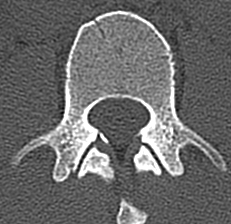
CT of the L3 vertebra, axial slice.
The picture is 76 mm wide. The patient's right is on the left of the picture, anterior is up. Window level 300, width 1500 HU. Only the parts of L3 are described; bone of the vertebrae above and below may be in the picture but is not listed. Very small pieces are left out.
Findings: Parts of L3 on this slice: the vertebral body, both pedicles, both transverse processes, both superior articular processes and both laminae with the pars regions. Widths on this slice: right pedicle about 8 mm, left pedicle about 9 mm.